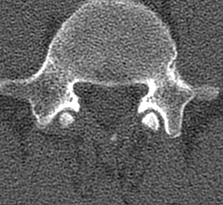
CT close-up of L4, 6 axial slices.
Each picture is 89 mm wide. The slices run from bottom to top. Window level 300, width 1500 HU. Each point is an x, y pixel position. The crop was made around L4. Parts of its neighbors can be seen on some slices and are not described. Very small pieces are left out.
Image 1, axial, parts of L4: right inferior articular process of L4 at (66, 120); left inferior articular process of L4 at (150, 119).
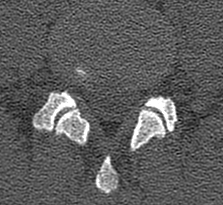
Image 2, axial, parts of L4: right lamina of L4 at (78, 131); left lamina of L4 at (142, 133); right inferior articular process of L4 at (64, 121); left inferior articular process of L4 at (153, 119); spinous process of L4 at (107, 179).
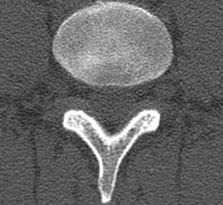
Image 3, axial, parts of L4: vertebral body of L4 at (113, 43); right lamina of L4 at (92, 132); left lamina of L4 at (147, 121); spinous process of L4 at (109, 164).
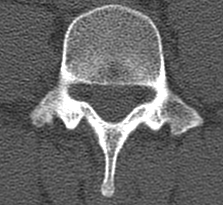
Image 4, axial, parts of L4: vertebral body of L4 at (110, 45); right pedicle of L4 at (61, 92); left pedicle of L4 at (162, 94); right transverse process of L4 at (35, 114); left transverse process of L4 at (188, 114); right lamina and pars region of L4 at (70, 114); left lamina and pars region of L4 at (152, 116); spinous process of L4 at (110, 154).
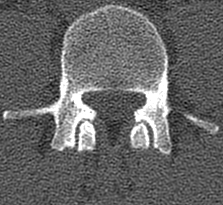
Image 5, axial, parts of L4: vertebral body of L4 at (110, 48); right pedicle of L4 at (68, 92); left pedicle of L4 at (158, 94); right transverse process of L4 at (12, 115); left transverse process of L4 at (211, 127); right superior articular process of L4 at (64, 138); left superior articular process of L4 at (161, 139); right lamina and pars region of L4 at (64, 108); left lamina and pars region of L4 at (163, 109).
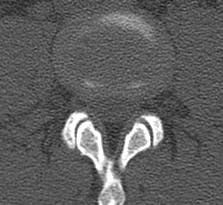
Image 6, axial, parts of L4: vertebral body of L4 at (131, 21); right superior articular process of L4 at (68, 134); left superior articular process of L4 at (154, 121).
- Widths on image 5: right pedicle about 9 mm, left pedicle about 9 mm.
- On image 5 the pedicles lie about 26 mm apart.
- The bony canal measures about 14 mm from front to back in the midline.
- The body is about 44 mm wide and 33 mm deep at mid-height.